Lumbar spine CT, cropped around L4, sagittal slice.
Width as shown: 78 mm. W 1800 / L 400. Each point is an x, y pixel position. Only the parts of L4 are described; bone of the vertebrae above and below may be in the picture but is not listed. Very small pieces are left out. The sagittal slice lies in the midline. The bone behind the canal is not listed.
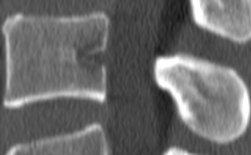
The slice cuts L4 through the vertebral body. The body is about 30 mm high at the front, 25 mm centrally and 29 mm at the back. Midline anteroposterior diameter of the bony canal: about 15 mm.
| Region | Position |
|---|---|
| vertebral body of L4 | (46, 58) |